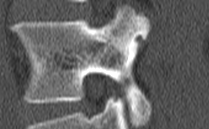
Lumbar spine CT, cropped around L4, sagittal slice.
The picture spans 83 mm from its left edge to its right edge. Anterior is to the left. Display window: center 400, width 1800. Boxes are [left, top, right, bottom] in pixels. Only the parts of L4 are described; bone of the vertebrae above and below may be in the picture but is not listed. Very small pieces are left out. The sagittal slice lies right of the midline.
Of L4, the slice shows the vertebral body, the right pedicle, the right superior articular process, the right lamina and pars region and the right inferior articular process.
Position of the vertebral body of L4: box [9, 19, 91, 105].
The right pedicle of L4 is at box [84, 25, 110, 75].
Position of the right superior articular process of L4: box [106, 4, 151, 51].
The right lamina and pars region of L4 is at box [107, 30, 141, 93].
The right inferior articular process of L4 is at box [124, 90, 152, 128].